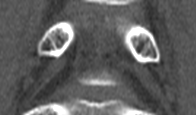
CT of the L4 vertebra, coronal slice.
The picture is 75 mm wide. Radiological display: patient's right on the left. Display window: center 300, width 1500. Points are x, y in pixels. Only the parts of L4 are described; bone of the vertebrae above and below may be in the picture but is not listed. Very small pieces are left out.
Findings: Parts of L4 on this slice: the vertebral body and both pedicles. On this slice the right pedicle is about 10 mm wide and the left pedicle about 12 mm. The interpedicular distance on this slice is about 19 mm.
The vertebral body of L4 appears in 2 pieces: (121, 20); (104, 79).
Right pedicle of L4: (57, 40).
Position of the left pedicle of L4: (142, 44).